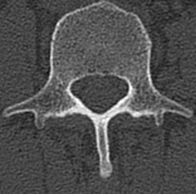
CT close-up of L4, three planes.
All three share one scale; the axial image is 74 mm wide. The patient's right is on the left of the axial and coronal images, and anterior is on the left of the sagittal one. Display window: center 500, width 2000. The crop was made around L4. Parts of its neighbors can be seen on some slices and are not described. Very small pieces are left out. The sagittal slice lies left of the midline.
Image 1, axial, parts of L4: the vertebral body, both pedicles, both transverse processes, both laminae with the pars regions and the spinous process.
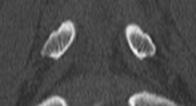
Image 2, coronal, parts of L4: both pedicles.
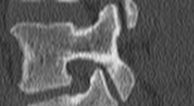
Image 3, sagittal, parts of L4: the vertebral body, the left pedicle, the left superior articular process, the left lamina and pars region and the left inferior articular process.
On image 1 the right pedicle is about 10 mm wide and the left pedicle about 10 mm. On image 1 the pedicles lie about 21 mm apart. Midline anteroposterior diameter of the bony canal: about 14 mm.